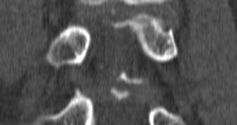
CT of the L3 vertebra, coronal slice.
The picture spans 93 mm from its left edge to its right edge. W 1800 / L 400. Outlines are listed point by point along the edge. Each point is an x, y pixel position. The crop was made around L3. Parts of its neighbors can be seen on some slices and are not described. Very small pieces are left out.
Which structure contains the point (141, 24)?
The vertebral body of L3.
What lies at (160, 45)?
The left pedicle of L3.
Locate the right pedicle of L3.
Outline 69,24 91,29 91,46 81,66 56,68 48,63 52,43.
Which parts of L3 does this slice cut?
The vertebral body and both pedicles.
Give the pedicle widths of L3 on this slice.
On this slice the right pedicle is about 14 mm wide and the left pedicle about 14 mm.